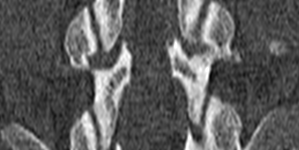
CT close-up of L5, coronal slice.
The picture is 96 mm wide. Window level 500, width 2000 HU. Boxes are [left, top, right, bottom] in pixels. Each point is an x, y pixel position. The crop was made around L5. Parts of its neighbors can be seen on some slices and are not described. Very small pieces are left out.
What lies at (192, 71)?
The left lamina and pars region of L5.
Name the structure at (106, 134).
The right inferior articular process of L5.
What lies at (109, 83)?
The right lamina and pars region of L5.
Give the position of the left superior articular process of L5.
Box [191, 2, 236, 47].